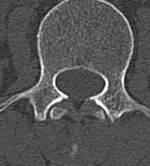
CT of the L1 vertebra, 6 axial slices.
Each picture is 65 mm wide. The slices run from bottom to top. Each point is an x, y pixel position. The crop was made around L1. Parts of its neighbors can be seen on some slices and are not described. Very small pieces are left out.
Image 1, axial, parts of L1: right inferior articular process of L1 at (57, 112); left inferior articular process of L1 at (99, 114).
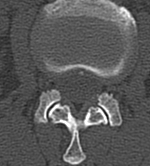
Image 2, axial, parts of L1: right lamina of L1 at (65, 116); left lamina of L1 at (90, 119); right inferior articular process of L1 at (54, 111); left inferior articular process of L1 at (101, 115); spinous process of L1 at (74, 155).
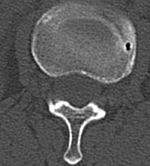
Image 3, axial, parts of L1: vertebral body of L1 at (60, 46); right lamina of L1 at (62, 109); left lamina of L1 at (91, 112); spinous process of L1 at (72, 155).
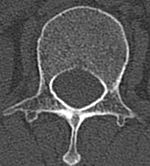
Image 4, axial, parts of L1: vertebral body of L1 at (83, 38); right pedicle of L1 at (44, 85); left pedicle of L1 at (108, 90); right transverse process of L1 at (21, 105); left transverse process of L1 at (129, 113); right lamina and pars region of L1 at (38, 103); left lamina and pars region of L1 at (105, 105); spinous process of L1 at (71, 157).
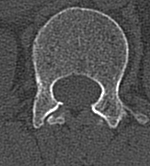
Image 5, axial, parts of L1: vertebral body of L1 at (82, 41); right pedicle of L1 at (43, 87); left pedicle of L1 at (109, 92); left transverse process of L1 at (140, 117); right superior articular process of L1 at (49, 104); left superior articular process of L1 at (103, 107); right lamina and pars region of L1 at (38, 99); left lamina and pars region of L1 at (117, 102).
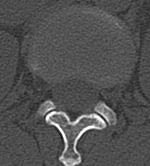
Image 6, axial, parts of L1: vertebral body of L1 at (112, 20); right superior articular process of L1 at (48, 105); left superior articular process of L1 at (109, 115).
- On image 5 the right pedicle is about 7 mm wide.
- The bony canal measures about 15 mm from front to back in the midline.
- The body is about 40 mm wide and 28 mm deep at mid-height.